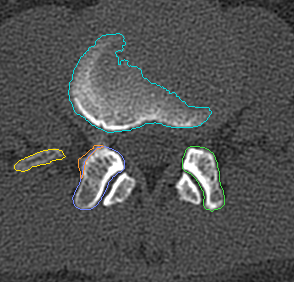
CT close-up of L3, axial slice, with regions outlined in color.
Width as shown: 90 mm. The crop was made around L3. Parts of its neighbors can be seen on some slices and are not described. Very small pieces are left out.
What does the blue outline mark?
The right superior articular process of L3.
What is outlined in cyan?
The vertebral body of L3.
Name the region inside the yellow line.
The right transverse process of L3.
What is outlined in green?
The left superior articular process of L3.
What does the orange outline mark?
The right lamina and pars region of L3.